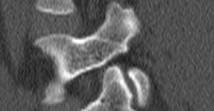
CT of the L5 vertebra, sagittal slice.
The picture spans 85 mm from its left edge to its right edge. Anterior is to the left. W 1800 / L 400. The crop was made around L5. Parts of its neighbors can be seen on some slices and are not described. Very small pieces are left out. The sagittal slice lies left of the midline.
Parts of L5 on this slice: the vertebral body, the left pedicle, the left superior articular process, the left lamina and pars region and the left inferior articular process.